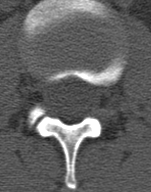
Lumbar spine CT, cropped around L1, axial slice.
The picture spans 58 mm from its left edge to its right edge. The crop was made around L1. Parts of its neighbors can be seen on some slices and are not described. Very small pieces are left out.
Parts of L1 on this slice: the vertebral body, both laminae and the spinous process.